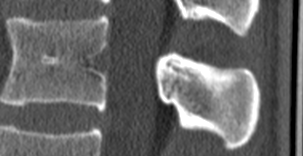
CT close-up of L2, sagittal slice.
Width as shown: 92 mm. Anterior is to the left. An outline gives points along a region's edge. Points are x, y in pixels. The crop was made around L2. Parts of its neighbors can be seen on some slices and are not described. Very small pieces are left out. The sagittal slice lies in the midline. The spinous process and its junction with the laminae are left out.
Position of the vertebral body of L2: outline 102,13 112,24 100,63 110,80 105,114 69,104 0,105 10,58 5,17 80,20.
- Of L2, the slice shows the vertebral body.
- The bony canal measures about 15 mm from front to back in the midline.